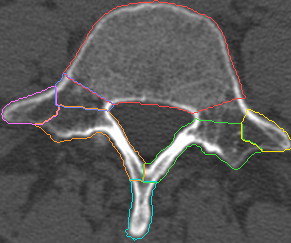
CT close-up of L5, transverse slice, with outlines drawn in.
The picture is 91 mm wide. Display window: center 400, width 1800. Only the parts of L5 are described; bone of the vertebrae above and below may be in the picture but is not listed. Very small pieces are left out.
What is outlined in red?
The vertebral body of L5.
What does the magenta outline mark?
The right transverse process of L5.
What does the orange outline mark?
The right lamina and pars region of L5.
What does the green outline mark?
The left lamina and pars region of L5.
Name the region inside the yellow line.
The left transverse process of L5.
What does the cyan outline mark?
The spinous process of L5.
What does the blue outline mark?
The right pedicle of L5.